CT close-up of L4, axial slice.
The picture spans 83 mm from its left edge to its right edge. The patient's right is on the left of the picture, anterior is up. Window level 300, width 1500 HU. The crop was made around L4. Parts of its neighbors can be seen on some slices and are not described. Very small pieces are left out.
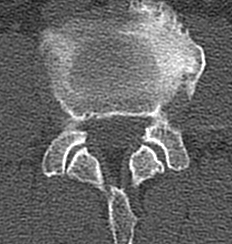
The slice cuts L4 through the vertebral body, both pedicles, the left transverse process and both superior articular processes.